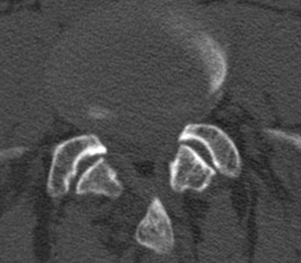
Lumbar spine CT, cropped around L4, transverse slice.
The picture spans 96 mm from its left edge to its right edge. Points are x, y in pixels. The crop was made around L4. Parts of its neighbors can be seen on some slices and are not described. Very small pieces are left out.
- Parts of L4 on this slice: the vertebral body, both laminae, both inferior articular processes and the spinous process.
Position of the vertebral body of L4: (216, 62).
Right lamina of L4: (114, 190).
The left lamina of L4 is at (175, 186).
Right inferior articular process of L4: (94, 179).
Position of the left inferior articular process of L4: (195, 174).
Spinous process of L4: (155, 231).